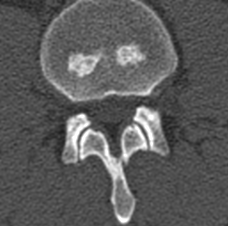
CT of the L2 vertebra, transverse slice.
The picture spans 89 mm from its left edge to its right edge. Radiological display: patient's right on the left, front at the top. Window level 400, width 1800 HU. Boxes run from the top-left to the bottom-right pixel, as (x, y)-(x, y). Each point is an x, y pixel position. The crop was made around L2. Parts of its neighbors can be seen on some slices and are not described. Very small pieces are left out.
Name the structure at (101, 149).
The right lamina of L2.
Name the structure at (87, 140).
The right inferior articular process of L2.
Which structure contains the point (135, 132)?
The left inferior articular process of L2.
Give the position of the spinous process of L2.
Box (105, 165)-(137, 225).
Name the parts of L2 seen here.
Both laminae, both inferior articular processes and the spinous process.